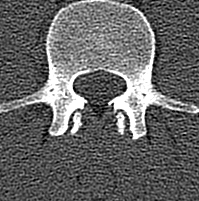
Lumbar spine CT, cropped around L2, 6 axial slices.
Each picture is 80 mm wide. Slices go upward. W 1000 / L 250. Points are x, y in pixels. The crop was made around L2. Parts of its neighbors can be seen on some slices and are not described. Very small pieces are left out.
Image 1, axial, parts of L2: right inferior articular process of L2 at (77, 117); left inferior articular process of L2 at (121, 121).
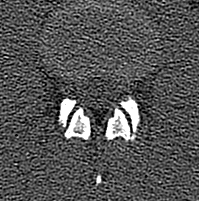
Image 2, axial, parts of L2: right lamina of L2 at (81, 128); left lamina of L2 at (115, 129); right inferior articular process of L2 at (77, 113); left inferior articular process of L2 at (123, 118).
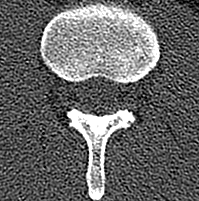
Image 3, axial, parts of L2: vertebral body of L2 at (84, 42); right lamina of L2 at (86, 124); left lamina of L2 at (108, 124); spinous process of L2 at (95, 177).
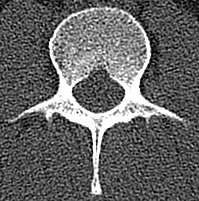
Image 4, axial, parts of L2: vertebral body of L2 at (97, 41); right pedicle of L2 at (64, 95); left pedicle of L2 at (132, 95); right transverse process of L2 at (33, 109); left transverse process of L2 at (159, 110); right lamina and pars region of L2 at (77, 114); left lamina and pars region of L2 at (123, 113); spinous process of L2 at (97, 137).
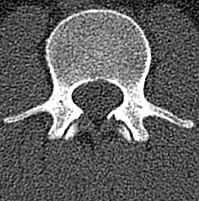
Image 5, axial, parts of L2: vertebral body of L2 at (96, 44); right pedicle of L2 at (60, 94); left pedicle of L2 at (136, 94); right transverse process of L2 at (13, 119); left transverse process of L2 at (159, 112); right superior articular process of L2 at (66, 116); left superior articular process of L2 at (125, 114); right lamina and pars region of L2 at (53, 109); left lamina and pars region of L2 at (142, 110).
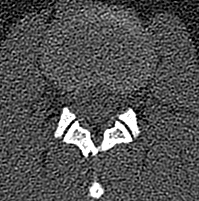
Image 6, axial, parts of L2: right superior articular process of L2 at (67, 116); left superior articular process of L2 at (129, 117).
Summary: Widths on image 5: right pedicle about 8 mm, left pedicle about 9 mm. On image 5 the pedicles lie about 20 mm apart. Midline anteroposterior diameter of the bony canal: about 15 mm. The body is about 41 mm wide and 28 mm deep at mid-height.